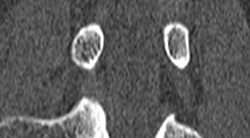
CT of the L2 vertebra, coronal slice.
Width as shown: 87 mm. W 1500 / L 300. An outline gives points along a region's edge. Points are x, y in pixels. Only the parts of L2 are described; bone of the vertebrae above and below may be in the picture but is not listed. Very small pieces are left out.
The slice cuts L2 through the vertebral body and both pedicles. On this slice the right pedicle is about 11 mm wide and the left pedicle about 10 mm. On this slice the pedicles lie about 22 mm apart.
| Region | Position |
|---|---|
| vertebral body of L2 | outline (167, 21) (182, 21) (189, 31) (182, 29) (175, 34) (167, 31) (163, 37) (162, 25) |
| right pedicle of L2 | outline (93, 22) (101, 26) (105, 42) (98, 66) (86, 71) (72, 62) (70, 46) (77, 31) |
| left pedicle of L2 | outline (181, 29) (189, 31) (191, 48) (190, 63) (183, 70) (171, 64) (163, 45) (166, 30) (174, 34) |